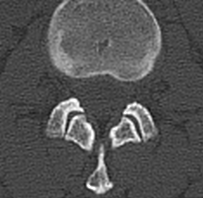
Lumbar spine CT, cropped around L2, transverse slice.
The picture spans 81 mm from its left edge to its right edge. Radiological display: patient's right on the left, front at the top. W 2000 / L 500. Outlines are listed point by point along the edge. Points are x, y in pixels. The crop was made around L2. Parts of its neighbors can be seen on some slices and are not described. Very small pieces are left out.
The right lamina of L2 is at outline (86, 121) (91, 122) (95, 130) (95, 143) (93, 150) (90, 152) (80, 149) (72, 143) (78, 136) (79, 130).
The left lamina of L2 is at outline (119, 122) (128, 143) (113, 149) (110, 144) (109, 130).
Right inferior articular process of L2: outline (74, 116) (83, 116) (87, 120) (79, 131) (76, 140) (66, 142) (62, 136).
Left inferior articular process of L2: outline (121, 116) (128, 116) (133, 119) (142, 140) (139, 144) (131, 144) (124, 137) (123, 131) (119, 126).
Position of the spinous process of L2: outline (98, 159) (104, 159) (107, 173) (112, 182) (112, 189) (101, 196) (84, 186) (88, 175) (96, 167).
Parts of L2 on this slice: both laminae, both inferior articular processes and the spinous process.